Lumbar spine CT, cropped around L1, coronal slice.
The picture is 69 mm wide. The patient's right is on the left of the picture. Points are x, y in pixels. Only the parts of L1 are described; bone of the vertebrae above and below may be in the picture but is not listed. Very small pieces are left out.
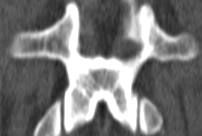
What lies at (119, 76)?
The left lamina and pars region of L1.
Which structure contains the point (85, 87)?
The right lamina and pars region of L1.
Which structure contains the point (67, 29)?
The right superior articular process of L1.
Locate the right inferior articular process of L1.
(70, 121).
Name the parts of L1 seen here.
Both transverse processes, both superior articular processes, both laminae with the pars regions and both inferior articular processes.